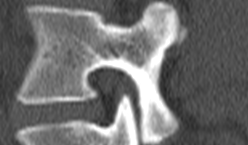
CT of the L4 vertebra, sagittal slice.
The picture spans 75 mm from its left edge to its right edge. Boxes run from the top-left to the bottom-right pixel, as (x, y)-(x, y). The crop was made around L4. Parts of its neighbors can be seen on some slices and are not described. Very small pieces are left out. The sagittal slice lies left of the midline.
- The slice cuts L4 through the vertebral body, the left pedicle, the left superior articular process, the left lamina and pars region and the left inferior articular process.
Position of the vertebral body of L4: box (16, 5)-(106, 104).
Left pedicle of L4: box (90, 23)-(131, 72).
The left superior articular process of L4 is at box (132, 0)-(179, 61).
The left lamina and pars region of L4 is at box (123, 25)-(164, 100).
The left inferior articular process of L4 is at box (136, 94)-(172, 144).